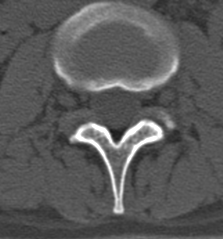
CT close-up of L3, axial slice.
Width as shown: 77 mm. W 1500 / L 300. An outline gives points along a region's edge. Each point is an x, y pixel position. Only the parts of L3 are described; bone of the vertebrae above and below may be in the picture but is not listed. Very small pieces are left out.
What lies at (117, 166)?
The spinous process of L3.
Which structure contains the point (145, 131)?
The left lamina of L3.
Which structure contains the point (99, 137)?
The right lamina of L3.
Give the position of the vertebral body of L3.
Outline 105,1 125,7 126,13 122,19 99,25 75,44 71,49 69,68 82,79 107,74 133,74 142,78 152,73 158,66 159,51 164,44 129,20 134,17 130,10 136,9 142,12 144,22 159,22 172,34 180,54 180,67 166,84 145,93 120,89 92,93 67,86 55,74 52,62 55,29 81,7.